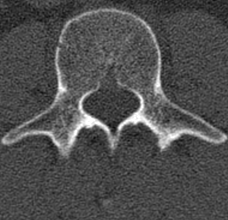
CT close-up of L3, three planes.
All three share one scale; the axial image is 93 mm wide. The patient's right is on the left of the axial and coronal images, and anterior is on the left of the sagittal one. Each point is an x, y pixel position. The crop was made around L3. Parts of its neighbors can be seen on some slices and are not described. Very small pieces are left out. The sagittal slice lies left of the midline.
Image 1, axial, parts of L3: vertebral body of L3 at (101, 48); right pedicle of L3 at (63, 101); left pedicle of L3 at (154, 99); right transverse process of L3 at (34, 127); left transverse process of L3 at (193, 125); right superior articular process of L3 at (65, 145); left superior articular process of L3 at (163, 143); right lamina and pars region of L3 at (61, 124); left lamina and pars region of L3 at (162, 122); spinous process of L3 at (113, 143).
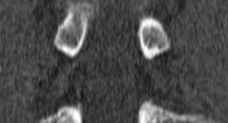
Image 2, coronal, parts of L3: vertebral body of L3 at (79, 12); right pedicle of L3 at (69, 39); left pedicle of L3 at (153, 40).
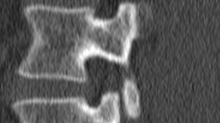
Image 3, sagittal, parts of L3: vertebral body of L3 at (60, 36); left pedicle of L3 at (99, 37); left superior articular process of L3 at (126, 20); left lamina and pars region of L3 at (119, 47); left inferior articular process of L3 at (131, 102).
Summary: Widths on image 1: right pedicle about 13 mm, left pedicle about 11 mm. The interpedicular distance on image 1 is about 22 mm.